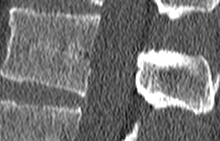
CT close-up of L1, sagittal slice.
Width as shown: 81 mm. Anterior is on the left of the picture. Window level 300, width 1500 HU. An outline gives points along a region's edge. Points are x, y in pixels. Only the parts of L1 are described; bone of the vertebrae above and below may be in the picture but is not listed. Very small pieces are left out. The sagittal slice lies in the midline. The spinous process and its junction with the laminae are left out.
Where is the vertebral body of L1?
Outline (12, 6) (48, 14) (101, 13) (99, 33) (89, 55) (90, 87) (84, 99) (67, 90) (17, 84) (1, 77).
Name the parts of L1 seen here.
The vertebral body.
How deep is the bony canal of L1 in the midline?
Midline anteroposterior diameter of the bony canal: about 17 mm.